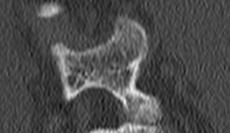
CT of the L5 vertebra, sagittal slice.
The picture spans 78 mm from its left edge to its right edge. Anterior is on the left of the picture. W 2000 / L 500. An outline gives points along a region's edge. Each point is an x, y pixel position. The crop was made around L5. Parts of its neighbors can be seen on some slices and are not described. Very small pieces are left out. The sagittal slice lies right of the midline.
The vertebral body of L5 is at outline 53,43 63,44 68,49 75,48 78,51 81,69 77,89 81,91 68,100 64,97 61,69 57,66 57,60 51,55 49,49 49,44.
Right pedicle of L5: outline 102,43 102,88 79,91 77,87 81,68 78,52 84,52.
Position of the right superior articular process of L5: outline 119,16 141,22 148,32 147,56 142,61 123,61 122,51 109,37.
Position of the right lamina and pars region of L5: outline 108,37 122,50 124,61 141,61 139,67 143,71 136,86 155,97 164,110 164,116 154,123 126,117 122,104 102,88 102,43.
The slice cuts L5 through the vertebral body, the right pedicle, the right superior articular process and the right lamina and pars region.